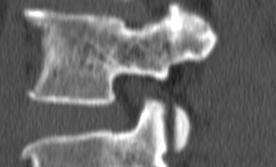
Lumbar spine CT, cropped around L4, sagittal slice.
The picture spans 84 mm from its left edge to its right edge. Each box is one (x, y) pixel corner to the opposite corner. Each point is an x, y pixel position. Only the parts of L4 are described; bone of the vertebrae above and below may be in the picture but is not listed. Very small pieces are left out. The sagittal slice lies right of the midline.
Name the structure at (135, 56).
The right pedicle of L4.
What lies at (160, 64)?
The right lamina and pars region of L4.
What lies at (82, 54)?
The vertebral body of L4.
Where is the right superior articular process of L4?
Box (154, 1) to (218, 62).
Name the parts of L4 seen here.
The vertebral body, the right pedicle, the right superior articular process, the right lamina and pars region and the right inferior articular process.